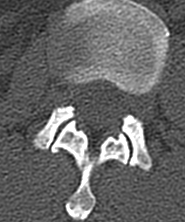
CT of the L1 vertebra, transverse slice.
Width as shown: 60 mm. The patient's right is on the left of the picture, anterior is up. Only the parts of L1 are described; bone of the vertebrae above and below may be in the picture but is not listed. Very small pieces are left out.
Findings: Parts of L1 on this slice: both laminae, both inferior articular processes and the spinous process.